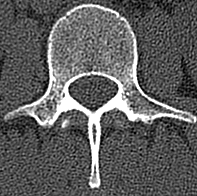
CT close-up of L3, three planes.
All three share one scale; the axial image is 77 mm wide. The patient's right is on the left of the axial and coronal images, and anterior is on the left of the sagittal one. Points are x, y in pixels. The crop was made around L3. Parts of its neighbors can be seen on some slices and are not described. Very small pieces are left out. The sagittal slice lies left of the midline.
Image 1, axial, parts of L3: vertebral body of L3 at (89, 39); right pedicle of L3 at (58, 86); left pedicle of L3 at (128, 85); right transverse process of L3 at (31, 109); left transverse process of L3 at (158, 109); right lamina and pars region of L3 at (51, 107); left lamina and pars region of L3 at (135, 108); spinous process of L3 at (94, 138).
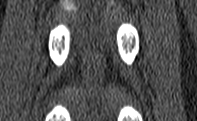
Image 2, coronal, parts of L3: right pedicle of L3 at (59, 39); left pedicle of L3 at (127, 37).
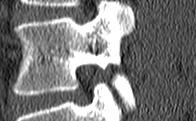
Image 3, sagittal, parts of L3: vertebral body of L3 at (49, 65); left pedicle of L3 at (84, 45); left superior articular process of L3 at (107, 23); left lamina and pars region of L3 at (107, 50); left inferior articular process of L3 at (126, 94).
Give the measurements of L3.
- On image 1 the right pedicle is about 8 mm wide and the left pedicle about 8 mm.
- The interpedicular distance on image 1 is about 19 mm.
- Midline anteroposterior diameter of the bony canal: about 14 mm.